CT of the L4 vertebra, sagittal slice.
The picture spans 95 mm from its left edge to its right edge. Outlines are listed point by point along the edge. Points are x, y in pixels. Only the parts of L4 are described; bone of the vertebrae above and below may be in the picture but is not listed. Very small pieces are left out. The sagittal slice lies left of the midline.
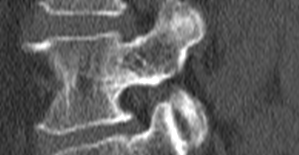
- The slice cuts L4 through the vertebral body, the left pedicle, the left superior articular process, the left lamina and pars region and the left inferior articular process.
Vertebral body of L4: outline (104, 30) (120, 31) (125, 40) (119, 56) (125, 89) (121, 104) (134, 118) (64, 135) (38, 131) (57, 82) (43, 56) (25, 53) (22, 44) (48, 37) (87, 37).
Position of the left pedicle of L4: outline (149, 33) (152, 64) (149, 85) (124, 88) (119, 75) (121, 47) (124, 41).
The left superior articular process of L4 is at outline (164, 0) (187, 2) (203, 15) (206, 36) (188, 57) (163, 52) (148, 36).
The left lamina and pars region of L4 appears in 2 pieces: outline (150, 37) (164, 52) (172, 56) (187, 56) (183, 72) (158, 87) (149, 86) (152, 68); outline (176, 88) (185, 88) (195, 99) (201, 100) (205, 112) (186, 103) (173, 102) (171, 95).
The left inferior articular process of L4 is at outline (174, 101) (196, 106) (206, 112) (209, 134) (201, 146) (193, 146) (190, 143) (187, 125) (175, 110).